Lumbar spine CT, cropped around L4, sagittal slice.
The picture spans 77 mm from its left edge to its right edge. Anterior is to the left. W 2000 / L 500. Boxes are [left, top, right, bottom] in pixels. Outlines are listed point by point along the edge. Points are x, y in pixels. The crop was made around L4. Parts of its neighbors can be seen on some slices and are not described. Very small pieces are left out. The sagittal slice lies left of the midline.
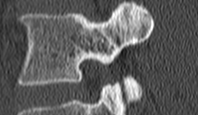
- Parts of L4 on this slice: the vertebral body, the left pedicle, the left superior articular process, the left lamina and pars region and the left inferior articular process.
Vertebral body of L4: box [17, 13, 90, 87].
Left pedicle of L4: box [84, 20, 108, 64].
Position of the left superior articular process of L4: box [108, 0, 154, 45].
Left lamina and pars region of L4, in 2 parts: outline 108,23 114,34 130,46 126,48 113,63 106,65; box [122, 75, 137, 82].
Left inferior articular process of L4: box [122, 81, 143, 105].